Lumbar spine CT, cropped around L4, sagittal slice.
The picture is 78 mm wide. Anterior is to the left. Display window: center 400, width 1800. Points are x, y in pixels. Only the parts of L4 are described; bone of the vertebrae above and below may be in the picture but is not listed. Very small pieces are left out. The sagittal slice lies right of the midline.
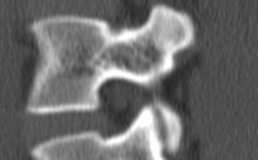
Parts of L4 on this slice: the vertebral body, the right pedicle, the right superior articular process, the right lamina and pars region and the right inferior articular process.
The vertebral body of L4 is at (69, 79).
Right pedicle of L4: (121, 57).
Right superior articular process of L4: (170, 31).
Position of the right lamina and pars region of L4: (153, 72).
Position of the right inferior articular process of L4: (173, 124).